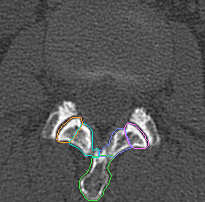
CT of the L2 vertebra, transverse slice, with colored outlines.
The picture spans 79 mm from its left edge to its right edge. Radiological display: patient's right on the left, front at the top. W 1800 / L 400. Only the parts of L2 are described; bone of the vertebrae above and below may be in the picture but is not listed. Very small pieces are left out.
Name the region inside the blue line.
The left lamina of L2.
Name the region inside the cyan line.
The right lamina of L2.
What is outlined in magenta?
The left inferior articular process of L2.
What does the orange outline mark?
The right inferior articular process of L2.
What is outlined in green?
The spinous process of L2.